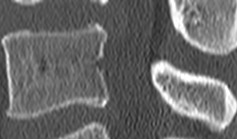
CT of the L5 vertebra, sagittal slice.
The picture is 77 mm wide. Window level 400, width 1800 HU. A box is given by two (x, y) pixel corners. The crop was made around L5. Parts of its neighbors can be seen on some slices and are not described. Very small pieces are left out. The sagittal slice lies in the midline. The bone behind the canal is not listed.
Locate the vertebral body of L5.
Box (1, 20)-(109, 120).
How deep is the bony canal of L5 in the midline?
Midline anteroposterior diameter of the bony canal: about 14 mm.